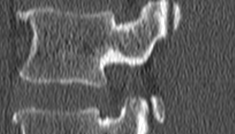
CT close-up of L3, sagittal slice.
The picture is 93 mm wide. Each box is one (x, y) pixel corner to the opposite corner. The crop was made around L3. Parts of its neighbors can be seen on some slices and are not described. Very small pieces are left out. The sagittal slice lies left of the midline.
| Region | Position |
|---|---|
| vertebral body of L3 | box (16, 7) to (118, 88) |
| left pedicle of L3 | box (113, 22) to (131, 65) |
| left superior articular process of L3 | box (136, 0) to (168, 40) |
| left lamina and pars region of L3 | box (128, 19) to (158, 67) |
| left inferior articular process of L3 | box (151, 95) to (165, 124) |
The slice cuts L3 through the vertebral body, the left pedicle, the left superior articular process, the left lamina and pars region and the left inferior articular process.